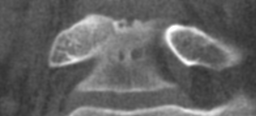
Lumbar spine CT, cropped around L5, coronal slice.
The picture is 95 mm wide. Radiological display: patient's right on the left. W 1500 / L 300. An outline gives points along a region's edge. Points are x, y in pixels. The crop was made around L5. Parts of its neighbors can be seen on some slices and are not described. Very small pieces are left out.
Of L5, the slice shows the vertebral body, both pedicles and the left transverse process.
Vertebral body of L5: outline 86,14 167,20 159,25 172,27 169,44 164,42 153,59 160,65 156,70 179,89 138,95 71,92 92,67 92,59 81,63 79,47 84,42 69,26.
Position of the right pedicle of L5: outline 68,27 74,28 71,32 76,36 80,36 79,38 85,42 79,47 82,49 80,57 84,59 81,63 65,67 47,67 49,64 46,59 49,55 51,43 58,33.
Position of the left pedicle of L5: outline 174,24 199,28 213,37 214,60 220,68 185,66 167,46 172,29 168,25.
Position of the left transverse process of L5: outline 213,38 243,50 242,61 233,68 220,70 214,61.